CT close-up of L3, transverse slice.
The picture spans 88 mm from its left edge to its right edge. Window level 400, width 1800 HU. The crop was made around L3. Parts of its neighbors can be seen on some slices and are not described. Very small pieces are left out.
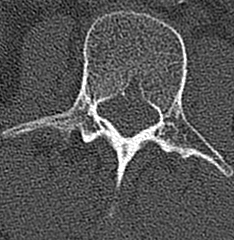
Parts of L3 on this slice: the vertebral body, both pedicles, both transverse processes, both laminae with the pars regions and the spinous process. On this slice the right pedicle is about 9 mm wide and the left pedicle about 10 mm.